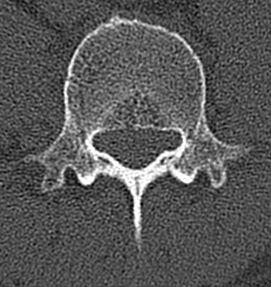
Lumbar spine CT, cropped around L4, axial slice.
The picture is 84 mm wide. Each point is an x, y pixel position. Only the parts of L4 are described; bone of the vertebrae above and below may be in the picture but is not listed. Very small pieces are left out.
- Of L4, the slice shows the vertebral body, both pedicles, both transverse processes, both laminae with the pars regions and the spinous process.
- The interpedicular distance on this slice is about 26 mm.
The vertebral body of L4 is at (126, 74).
The right pedicle of L4 is at (71, 137).
The left pedicle of L4 is at (201, 136).
Position of the right transverse process of L4: (41, 157).
Position of the left transverse process of L4: (227, 152).
The right lamina and pars region of L4 is at (87, 165).
The left lamina and pars region of L4 is at (185, 165).
The spinous process of L4 is at (136, 198).